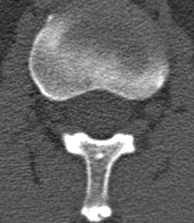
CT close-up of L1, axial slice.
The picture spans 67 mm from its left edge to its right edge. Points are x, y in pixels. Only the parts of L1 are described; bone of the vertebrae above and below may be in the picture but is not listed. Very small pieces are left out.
The vertebral body of L1 is at (62, 67).
Right lamina of L1: (79, 143).
Position of the left lamina of L1: (108, 150).
The spinous process of L1 is at (95, 208).
- Parts of L1 on this slice: the vertebral body, both laminae and the spinous process.